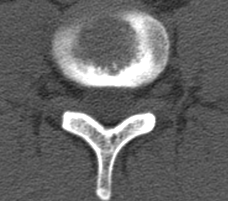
Lumbar spine CT, cropped around L4, transverse slice.
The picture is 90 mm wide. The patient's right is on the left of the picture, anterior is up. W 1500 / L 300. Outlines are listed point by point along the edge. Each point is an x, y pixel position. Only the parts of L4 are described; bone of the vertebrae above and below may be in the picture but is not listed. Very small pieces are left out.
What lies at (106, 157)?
The spinous process of L4.
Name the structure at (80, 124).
The right lamina of L4.
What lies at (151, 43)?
The vertebral body of L4.
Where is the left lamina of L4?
Outline (146, 111) (152, 111) (157, 117) (156, 127) (151, 133) (136, 137) (120, 151) (107, 147) (109, 128) (113, 128) (128, 116).